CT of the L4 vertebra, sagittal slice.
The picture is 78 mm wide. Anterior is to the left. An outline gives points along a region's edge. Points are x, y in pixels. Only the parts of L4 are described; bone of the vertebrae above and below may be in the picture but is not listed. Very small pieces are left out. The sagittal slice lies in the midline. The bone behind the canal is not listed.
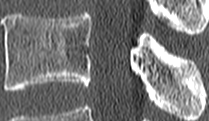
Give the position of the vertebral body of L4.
Outline (83, 12) (93, 18) (91, 85) (86, 88) (55, 81) (6, 92) (0, 19) (7, 14) (72, 17).
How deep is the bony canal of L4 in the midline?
Midline anteroposterior diameter of the bony canal: about 14 mm.